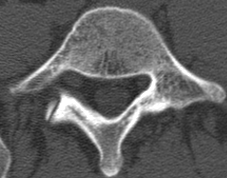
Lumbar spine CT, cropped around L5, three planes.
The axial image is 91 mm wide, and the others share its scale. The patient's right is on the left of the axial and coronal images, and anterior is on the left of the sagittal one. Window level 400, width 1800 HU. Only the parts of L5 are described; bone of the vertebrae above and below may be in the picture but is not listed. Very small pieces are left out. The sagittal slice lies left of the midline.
Image 1, axial, parts of L5: the vertebral body, both pedicles, the left transverse process, both laminae with the pars regions, the right inferior articular process and the spinous process.
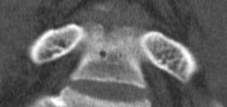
Image 2, coronal, parts of L5: the vertebral body and both pedicles.
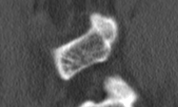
Image 3, sagittal, parts of L5: the left pedicle, the left superior articular process and the left lamina and pars region.